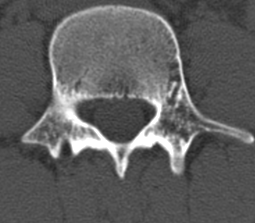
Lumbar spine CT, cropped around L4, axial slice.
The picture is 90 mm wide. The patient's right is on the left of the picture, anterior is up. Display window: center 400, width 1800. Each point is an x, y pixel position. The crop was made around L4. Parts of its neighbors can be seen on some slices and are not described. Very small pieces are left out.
- Of L4, the slice shows the vertebral body, both pedicles, both transverse processes, the left superior articular process, both laminae with the pars regions and the spinous process.
- On this slice the pedicles lie about 25 mm apart.
The vertebral body of L4 is at (112, 51).
The right pedicle of L4 is at (62, 110).
The left pedicle of L4 is at (179, 108).
Right transverse process of L4: (35, 135).
Position of the left transverse process of L4: (205, 125).
Position of the left superior articular process of L4: (177, 165).
Position of the right lamina and pars region of L4: (80, 137).
The left lamina and pars region of L4 is at (175, 139).
The spinous process of L4 is at (121, 165).